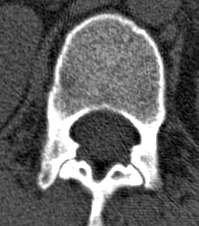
CT of the L1 vertebra, transverse slice.
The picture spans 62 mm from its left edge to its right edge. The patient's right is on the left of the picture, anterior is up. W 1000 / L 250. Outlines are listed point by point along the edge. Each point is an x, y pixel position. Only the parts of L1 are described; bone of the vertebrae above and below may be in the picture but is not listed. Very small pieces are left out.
The vertebral body of L1 is at outline 103,12 129,17 159,45 167,73 164,123 132,125 111,112 82,117 47,105 65,34.
Position of the right pedicle of L1: outline 48,105 82,116 72,126 69,135 47,131.
Position of the left pedicle of L1: outline 143,122 163,122 157,144 141,141 133,124.
Right superior articular process of L1: outline 64,137 70,137 79,144 77,155 65,161 59,170 57,180 48,190 40,190 35,178 41,161 53,145.
The left superior articular process of L1 is at outline 138,144 146,148 158,166 161,180 158,190 145,188 141,173 130,163 130,150.
Right lamina and pars region of L1: outline 47,131 61,131 70,137 65,137 54,145 41,161 41,145.
The left lamina and pars region of L1 is at outline 140,141 157,144 158,166.
The slice cuts L1 through the vertebral body, both pedicles, both superior articular processes and both laminae with the pars regions. On this slice the right pedicle is about 7 mm wide and the left pedicle about 6 mm. The interpedicular distance on this slice is about 20 mm.